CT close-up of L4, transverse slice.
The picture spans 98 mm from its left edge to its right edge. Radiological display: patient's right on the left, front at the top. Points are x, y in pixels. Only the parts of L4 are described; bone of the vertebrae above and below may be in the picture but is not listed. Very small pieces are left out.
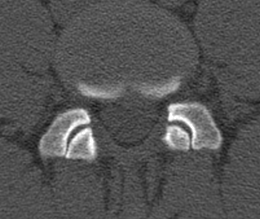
Of L4, the slice shows the right lamina and both inferior articular processes.
Position of the right lamina of L4: (93, 155).
The right inferior articular process of L4 is at (80, 145).
The left inferior articular process of L4 is at (176, 137).